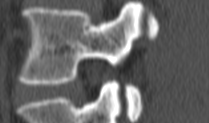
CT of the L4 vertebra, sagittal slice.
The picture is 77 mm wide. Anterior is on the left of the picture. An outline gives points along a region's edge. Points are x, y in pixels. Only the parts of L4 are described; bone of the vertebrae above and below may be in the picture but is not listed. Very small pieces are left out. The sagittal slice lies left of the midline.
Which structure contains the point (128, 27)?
The left superior articular process of L4.
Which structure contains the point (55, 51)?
The vertebral body of L4.
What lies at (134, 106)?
The left inferior articular process of L4.
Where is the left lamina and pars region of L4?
Outline 110,21 114,24 114,34 118,41 133,47 126,62 118,68 111,67 103,60 111,58.
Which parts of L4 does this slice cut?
The vertebral body, the left pedicle, the left superior articular process, the left lamina and pars region and the left inferior articular process.